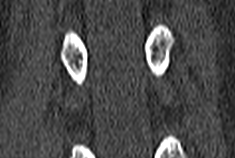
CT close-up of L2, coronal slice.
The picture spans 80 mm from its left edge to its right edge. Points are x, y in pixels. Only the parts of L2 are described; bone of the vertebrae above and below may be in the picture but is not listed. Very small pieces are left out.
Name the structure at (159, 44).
The left pedicle of L2.
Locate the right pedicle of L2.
(74, 57).
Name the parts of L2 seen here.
Both pedicles.
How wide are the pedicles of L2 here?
Widths on this slice: right pedicle about 10 mm, left pedicle about 10 mm.